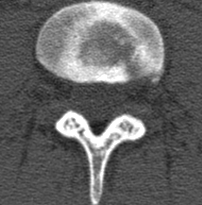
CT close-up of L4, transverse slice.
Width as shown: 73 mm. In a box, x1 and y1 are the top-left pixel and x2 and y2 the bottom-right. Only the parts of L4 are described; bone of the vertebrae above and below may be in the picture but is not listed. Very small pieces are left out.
The vertebral body of L4 is at box x1=35 y1=0 x2=166 y2=85.
The right lamina of L4 is at box x1=56 y1=109 x2=98 y2=153.
Left lamina of L4: box x1=97 y1=114 x2=147 y2=153.
Spinous process of L4: box x1=86 y1=152 x2=111 y2=204.
Parts of L4 on this slice: the vertebral body, both laminae and the spinous process.